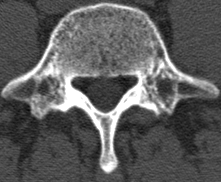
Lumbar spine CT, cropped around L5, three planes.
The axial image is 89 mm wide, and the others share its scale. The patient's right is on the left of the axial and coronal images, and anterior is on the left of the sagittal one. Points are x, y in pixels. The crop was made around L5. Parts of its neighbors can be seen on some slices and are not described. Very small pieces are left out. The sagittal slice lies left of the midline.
Image 1, axial, parts of L5: vertebral body of L5 at (108, 40); right pedicle of L5 at (47, 75); left pedicle of L5 at (163, 74); right transverse process of L5 at (20, 88); left transverse process of L5 at (187, 86); right lamina and pars region of L5 at (47, 99); left lamina and pars region of L5 at (163, 100); spinous process of L5 at (109, 161).
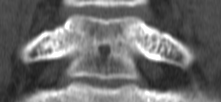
Image 2, coronal, parts of L5: vertebral body of L5 at (97, 47); right pedicle of L5 at (49, 45); left pedicle of L5 at (159, 46); right transverse process of L5 at (23, 51); left transverse process of L5 at (186, 56).
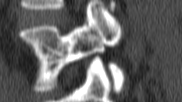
Image 3, sagittal, parts of L5: vertebral body of L5 at (47, 41); left pedicle of L5 at (74, 43); left superior articular process of L5 at (107, 26); left lamina and pars region of L5 at (93, 47); left inferior articular process of L5 at (118, 75).
Midline anteroposterior diameter of the bony canal: about 14 mm.